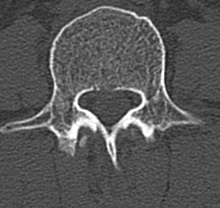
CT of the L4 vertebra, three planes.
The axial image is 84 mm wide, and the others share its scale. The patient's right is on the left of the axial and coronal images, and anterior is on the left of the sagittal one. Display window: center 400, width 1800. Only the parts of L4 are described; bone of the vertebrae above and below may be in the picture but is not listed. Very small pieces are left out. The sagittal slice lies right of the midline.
Image 1, axial, parts of L4: the vertebral body, both pedicles, both transverse processes, the right superior articular process, both laminae with the pars regions and the spinous process.
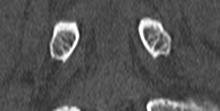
Image 2, coronal, parts of L4: both pedicles.
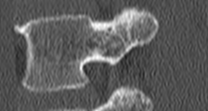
Image 3, sagittal, parts of L4: the vertebral body, the right pedicle, the right superior articular process and the right lamina and pars region.
Summary: Widths on image 1: right pedicle about 11 mm, left pedicle about 11 mm. The interpedicular distance on image 1 is about 23 mm. Midline anteroposterior diameter of the bony canal: about 12 mm.